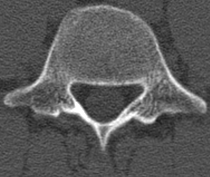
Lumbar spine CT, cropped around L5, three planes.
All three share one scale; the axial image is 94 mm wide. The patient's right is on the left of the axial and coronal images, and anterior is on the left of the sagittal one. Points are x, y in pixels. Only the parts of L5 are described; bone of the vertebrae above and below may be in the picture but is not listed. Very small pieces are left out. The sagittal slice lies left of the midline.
Image 1, axial, parts of L5: vertebral body of L5 at (105, 45); right pedicle of L5 at (51, 85); left pedicle of L5 at (160, 87); right transverse process of L5 at (25, 96); left transverse process of L5 at (183, 100); right lamina and pars region of L5 at (53, 107); left lamina and pars region of L5 at (147, 111); spinous process of L5 at (103, 140).
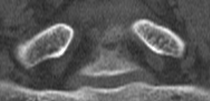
Image 2, coronal, parts of L5: vertebral body of L5 at (106, 64); right pedicle of L5 at (54, 41); left pedicle of L5 at (159, 39); right transverse process of L5 at (24, 54); left transverse process of L5 at (178, 41).
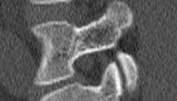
Image 3, sagittal, parts of L5: vertebral body of L5 at (58, 43); left pedicle of L5 at (87, 37); left superior articular process of L5 at (118, 16); left lamina and pars region of L5 at (108, 39); left inferior articular process of L5 at (131, 76).
Summary: The bony canal measures about 16 mm from front to back in the midline.